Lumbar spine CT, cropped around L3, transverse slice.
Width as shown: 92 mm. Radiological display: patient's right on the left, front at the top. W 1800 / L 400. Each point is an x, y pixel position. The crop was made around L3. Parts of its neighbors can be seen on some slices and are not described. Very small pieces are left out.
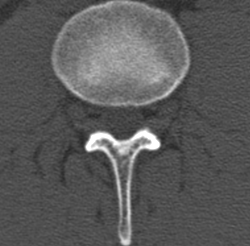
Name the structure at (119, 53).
The vertebral body of L3.
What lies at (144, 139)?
The left lamina of L3.
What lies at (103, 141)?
The right lamina of L3.
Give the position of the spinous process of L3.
(123, 176).
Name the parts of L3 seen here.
The vertebral body, both laminae and the spinous process.